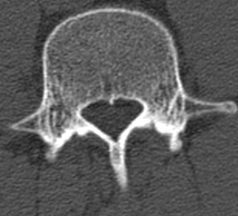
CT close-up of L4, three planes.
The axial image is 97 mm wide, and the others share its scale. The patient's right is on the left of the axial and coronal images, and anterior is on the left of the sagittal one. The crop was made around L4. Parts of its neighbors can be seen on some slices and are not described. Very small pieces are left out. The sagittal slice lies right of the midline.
Image 1, axial, parts of L4: the vertebral body, both pedicles, both transverse processes, both superior articular processes, both laminae with the pars regions and the spinous process.
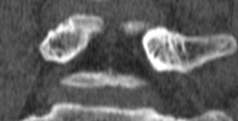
Image 2, coronal, parts of L4: the vertebral body, both pedicles, the left transverse process and the left lamina and pars region.
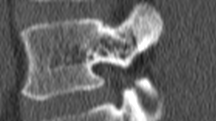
Image 3, sagittal, parts of L4: the vertebral body, the right pedicle, the right superior articular process, the right lamina and pars region and the right inferior articular process.
On image 1 the right pedicle is about 17 mm wide and the left pedicle about 19 mm. The interpedicular distance on image 1 is about 24 mm.